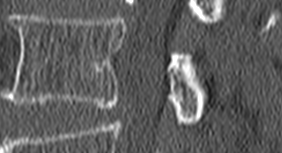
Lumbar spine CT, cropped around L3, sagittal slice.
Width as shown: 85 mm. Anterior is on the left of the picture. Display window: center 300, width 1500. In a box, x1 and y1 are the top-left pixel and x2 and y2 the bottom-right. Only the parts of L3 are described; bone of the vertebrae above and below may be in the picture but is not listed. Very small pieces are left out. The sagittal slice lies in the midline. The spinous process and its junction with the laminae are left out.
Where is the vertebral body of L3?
Box x1=0 y1=12 x2=128 y2=108.
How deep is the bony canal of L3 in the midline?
Midline anteroposterior diameter of the bony canal: about 15 mm.